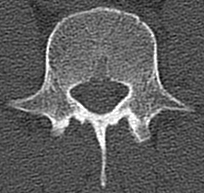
CT of the L4 vertebra, three planes.
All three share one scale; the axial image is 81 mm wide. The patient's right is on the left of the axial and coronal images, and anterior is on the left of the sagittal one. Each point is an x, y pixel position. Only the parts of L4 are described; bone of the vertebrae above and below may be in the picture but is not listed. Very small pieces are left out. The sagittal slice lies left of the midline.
Image 1, axial, parts of L4: vertebral body of L4 at (101, 44); right pedicle of L4 at (50, 90); left pedicle of L4 at (151, 89); right transverse process of L4 at (30, 104); left transverse process of L4 at (169, 102); right superior articular process of L4 at (57, 131); left superior articular process of L4 at (141, 132); right lamina and pars region of L4 at (60, 113); left lamina and pars region of L4 at (143, 111); spinous process of L4 at (100, 135).
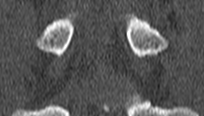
Image 2, coronal, parts of L4: right pedicle of L4 at (56, 38); left pedicle of L4 at (144, 40).
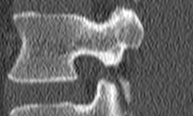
Image 3, sagittal, parts of L4: vertebral body of L4 at (50, 41); left pedicle of L4 at (90, 45); left superior articular process of L4 at (125, 23); left lamina and pars region of L4 at (112, 51); left inferior articular process of L4 at (125, 86).
- On image 1 the right pedicle is about 13 mm wide and the left pedicle about 13 mm.
- The interpedicular distance on image 1 is about 22 mm.
- The bony canal measures about 12 mm from front to back in the midline.